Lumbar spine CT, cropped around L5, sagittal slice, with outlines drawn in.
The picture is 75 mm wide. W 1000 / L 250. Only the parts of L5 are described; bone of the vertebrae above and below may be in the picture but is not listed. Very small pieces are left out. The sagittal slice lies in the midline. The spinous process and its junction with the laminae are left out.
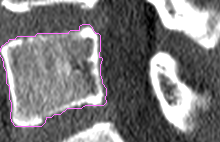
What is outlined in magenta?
The vertebral body of L5.